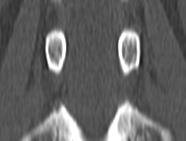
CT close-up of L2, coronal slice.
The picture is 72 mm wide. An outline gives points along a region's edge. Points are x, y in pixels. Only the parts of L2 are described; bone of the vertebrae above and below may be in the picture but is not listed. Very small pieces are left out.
Position of the right pedicle of L2: outline (51, 30) (62, 30) (67, 43) (65, 64) (58, 74) (47, 67) (45, 58) (45, 37).
Left pedicle of L2: outline (126, 28) (136, 30) (141, 40) (140, 66) (127, 75) (120, 68) (117, 48) (118, 37).
Of L2, the slice shows both pedicles. Widths on this slice: right pedicle about 8 mm, left pedicle about 9 mm. On this slice the pedicles lie about 20 mm apart.